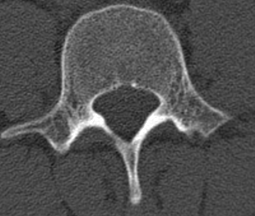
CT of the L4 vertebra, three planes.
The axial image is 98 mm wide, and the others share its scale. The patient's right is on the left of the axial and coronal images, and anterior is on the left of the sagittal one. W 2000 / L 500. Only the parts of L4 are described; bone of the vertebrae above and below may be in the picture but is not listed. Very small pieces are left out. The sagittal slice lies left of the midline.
Image 1, axial, parts of L4: the vertebral body, both pedicles, both transverse processes, the right superior articular process, both laminae with the pars regions and the spinous process.
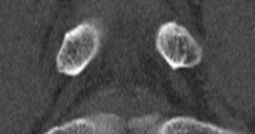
Image 2, coronal, parts of L4: the vertebral body and both pedicles.
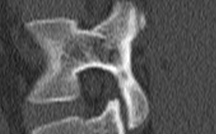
Image 3, sagittal, parts of L4: the vertebral body, the left pedicle, the left superior articular process, the left lamina and pars region and the left inferior articular process.
- Widths on image 1: right pedicle about 14 mm, left pedicle about 15 mm.
- The interpedicular distance on image 1 is about 24 mm.